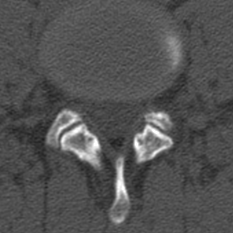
CT close-up of L4, axial slice.
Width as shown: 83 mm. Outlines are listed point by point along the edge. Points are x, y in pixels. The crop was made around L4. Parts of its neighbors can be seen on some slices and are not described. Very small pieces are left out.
Parts of L4 on this slice: the vertebral body, both laminae, both inferior articular processes and the spinous process.
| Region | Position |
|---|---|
| vertebral body of L4 | outline 168,31 177,34 181,42 181,58 173,66 165,47 165,34 |
| right lamina of L4 | outline 87,128 99,138 102,145 100,155 103,169 93,169 85,162 80,161 74,154 |
| left lamina of L4 | outline 122,155 125,159 125,170 124,173 118,173 116,160; outline 143,130 155,158 144,164 137,164 132,139 136,132 |
| right inferior articular process of L4 | outline 78,124 87,124 88,129 81,138 77,151 74,154 65,153 60,147 60,136 |
| left inferior articular process of L4 | outline 148,124 161,129 173,139 173,147 169,151 155,157 150,143 143,133 144,125 |
| spinous process of L4 | outline 117,172 124,173 132,207 125,221 116,225 111,222 108,209 114,198 |